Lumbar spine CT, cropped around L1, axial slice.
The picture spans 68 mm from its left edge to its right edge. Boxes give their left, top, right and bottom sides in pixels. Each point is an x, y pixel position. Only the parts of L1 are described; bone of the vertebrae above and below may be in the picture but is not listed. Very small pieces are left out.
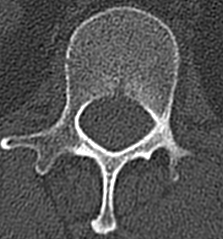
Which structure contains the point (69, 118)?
The right pedicle of L1.
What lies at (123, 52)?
The vertebral body of L1.
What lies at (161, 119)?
The left pedicle of L1.
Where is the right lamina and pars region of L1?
Box left=37, top=128, right=112, bottom=174.